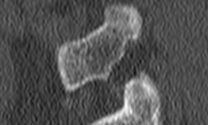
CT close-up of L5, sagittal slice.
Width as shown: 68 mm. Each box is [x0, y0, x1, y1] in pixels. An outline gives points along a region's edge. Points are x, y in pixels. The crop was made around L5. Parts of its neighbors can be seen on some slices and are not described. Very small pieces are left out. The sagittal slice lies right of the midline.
Of L5, the slice shows the vertebral body, the right pedicle, the right superior articular process and the right lamina and pars region.
Vertebral body of L5: box [55, 44, 73, 86].
The right pedicle of L5 is at box [63, 29, 103, 92].
Right superior articular process of L5: box [98, 2, 143, 42].
The right lamina and pars region of L5 is at outline 97,29 103,29 112,42 134,42 127,46 126,56 113,68 108,81 97,80 103,61 103,47.